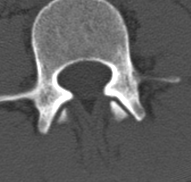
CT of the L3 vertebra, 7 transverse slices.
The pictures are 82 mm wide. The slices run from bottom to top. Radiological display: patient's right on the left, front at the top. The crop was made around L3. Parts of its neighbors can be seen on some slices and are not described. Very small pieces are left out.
Image 1, axial, parts of L3: the left inferior articular process.
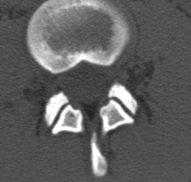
Image 2, axial, parts of L3: both laminae, both inferior articular processes and the spinous process.
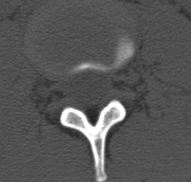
Image 3, axial, parts of L3: the vertebral body, both laminae and the spinous process.
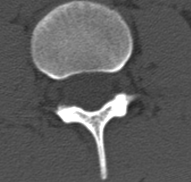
Image 4, axial, parts of L3: the vertebral body, both laminae and the spinous process.
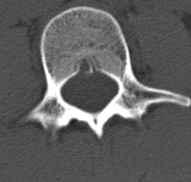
Image 5, axial, parts of L3: the vertebral body, both pedicles, both transverse processes, the right superior articular process, both laminae with the pars regions and the spinous process.
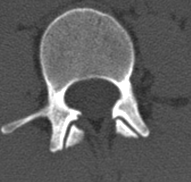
Image 6, axial, parts of L3: the vertebral body, both pedicles, the right transverse process, both superior articular processes and both laminae with the pars regions.
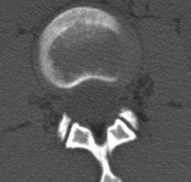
Image 7, axial, parts of L3: the vertebral body and both superior articular processes.
On image 5 the right pedicle is about 7 mm wide and the left pedicle about 9 mm. On image 5 the pedicles lie about 24 mm apart. Midline anteroposterior diameter of the bony canal: about 16 mm. The body is about 40 mm wide and 29 mm deep at mid-height.